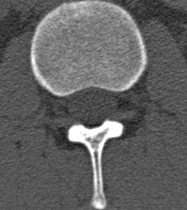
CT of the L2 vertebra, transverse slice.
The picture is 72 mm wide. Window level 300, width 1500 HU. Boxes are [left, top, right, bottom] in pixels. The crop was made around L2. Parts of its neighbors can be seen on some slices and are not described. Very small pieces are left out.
Of L2, the slice shows the vertebral body, both laminae and the spinous process.
Position of the vertebral body of L2: box [29, 0, 149, 97].
Position of the right lamina of L2: box [67, 123, 97, 151].
Left lamina of L2: box [95, 119, 124, 150].
The spinous process of L2 is at box [89, 150, 108, 209].